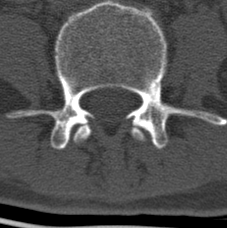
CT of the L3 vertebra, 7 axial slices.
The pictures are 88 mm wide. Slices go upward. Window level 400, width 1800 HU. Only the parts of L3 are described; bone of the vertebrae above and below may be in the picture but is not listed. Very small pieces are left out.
Image 1, axial, parts of L3: both inferior articular processes.
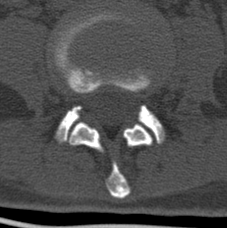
Image 2, axial, parts of L3: both laminae, both inferior articular processes and the spinous process.
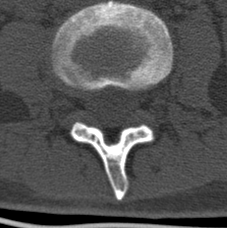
Image 3, axial, parts of L3: the vertebral body, both laminae and the spinous process.
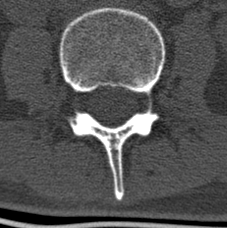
Image 4, axial, parts of L3: the vertebral body, both laminae and the spinous process.
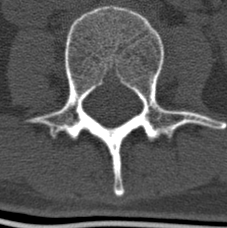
Image 5, axial, parts of L3: the vertebral body, both pedicles, both transverse processes, both laminae with the pars regions and the spinous process.
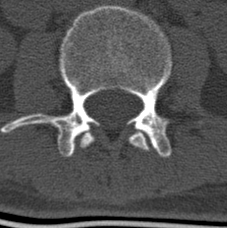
Image 6, axial, parts of L3: the vertebral body, both pedicles, the right transverse process and both superior articular processes.
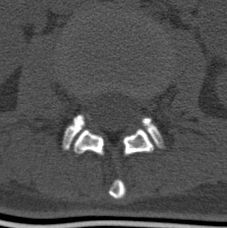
Image 7, axial, parts of L3: both superior articular processes.
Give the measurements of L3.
Widths on image 5: right pedicle about 7 mm, left pedicle about 6 mm. The interpedicular distance on image 5 is about 23 mm. The bony canal measures about 15 mm from front to back in the midline. The vertebral body measures about 40 mm across at its waist and 31 mm from front to back.